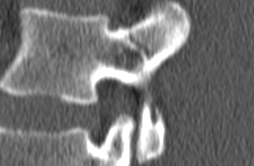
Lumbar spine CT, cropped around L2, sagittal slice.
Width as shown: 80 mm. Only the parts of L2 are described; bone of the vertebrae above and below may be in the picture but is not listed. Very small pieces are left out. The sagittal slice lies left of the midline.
- Of L2, the slice shows the vertebral body, the left pedicle, the left superior articular process, the left lamina and pars region and the left inferior articular process.